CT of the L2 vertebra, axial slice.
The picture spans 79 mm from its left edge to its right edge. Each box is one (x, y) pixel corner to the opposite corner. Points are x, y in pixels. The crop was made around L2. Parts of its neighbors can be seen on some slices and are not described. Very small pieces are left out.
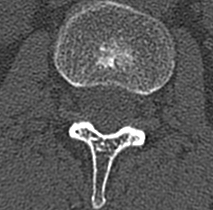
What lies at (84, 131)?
The right lamina of L2.
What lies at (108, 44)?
The vertebral body of L2.
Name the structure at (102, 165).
The spinous process of L2.
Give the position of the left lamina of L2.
Box (103, 124) to (146, 155).